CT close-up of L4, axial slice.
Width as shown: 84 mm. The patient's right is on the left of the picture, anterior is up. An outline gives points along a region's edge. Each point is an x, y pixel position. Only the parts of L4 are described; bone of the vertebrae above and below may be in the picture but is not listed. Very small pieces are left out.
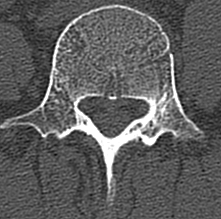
Of L4, the slice shows the vertebral body, both pedicles, both transverse processes, both laminae with the pars regions and the spinous process. On this slice the right pedicle is about 14 mm wide and the left pedicle about 13 mm. On this slice the pedicles lie about 25 mm apart.
{"vertebral body of L4": "outline 112,3 137,8 162,24 174,54 178,89 146,101 85,99 49,76 54,46 67,24", "right pedicle of L4": "outline 49,76 85,98 80,104 83,113 39,112 37,107 46,92", "left pedicle of L4": "outline 175,89 179,93 187,116 147,113 146,100", "right transverse process of L4": "outline 34,108 38,108 40,114 38,124 34,128 22,126 9,129 0,128 0,124 8,117 28,112", "left transverse process of L4": "outline 185,115 204,131 203,138 189,140 184,136", "right lamina and pars region of L4": "outline 84,112 110,138 110,160 103,158 96,142 81,132 76,131 67,138 57,140 53,136 43,139 34,130 40,113", "left lamina and pars region of L4": "outline 146,113 185,117 184,133 189,139 174,141 170,135 164,135 152,147 143,145 140,140 129,142 111,161 110,138", "spinous process of L4": "outline 104,159 114,161 113,167 116,179 116,193 111,205 106,201 105,197 106,177"}